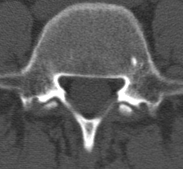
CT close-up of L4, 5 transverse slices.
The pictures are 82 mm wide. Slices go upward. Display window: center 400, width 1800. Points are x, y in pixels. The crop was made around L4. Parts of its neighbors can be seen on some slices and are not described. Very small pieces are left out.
Image 1, axial, parts of L4: right inferior articular process of L4 at (52, 104); left inferior articular process of L4 at (122, 109).
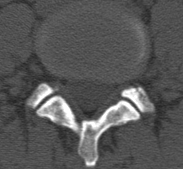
Image 2, axial, parts of L4: right lamina of L4 at (64, 115); left lamina of L4 at (114, 115); right inferior articular process of L4 at (47, 109); left inferior articular process of L4 at (130, 110); spinous process of L4 at (87, 149).
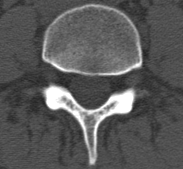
Image 3, axial, parts of L4: vertebral body of L4 at (94, 39); left pedicle of L4 at (133, 81); right lamina of L4 at (55, 97); left lamina and pars region of L4 at (123, 101); spinous process of L4 at (90, 136).
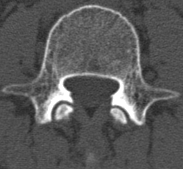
Image 4, axial, parts of L4: vertebral body of L4 at (92, 41); right pedicle of L4 at (47, 76); left pedicle of L4 at (135, 79); right transverse process of L4 at (26, 88); left transverse process of L4 at (154, 93); right superior articular process of L4 at (43, 111); left superior articular process of L4 at (137, 114); right lamina and pars region of L4 at (39, 92); left lamina and pars region of L4 at (140, 94).
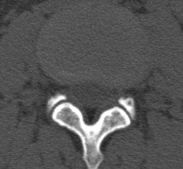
Image 5, axial, parts of L4: right superior articular process of L4 at (55, 98); left superior articular process of L4 at (128, 103).
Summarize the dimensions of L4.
- On image 4 the right pedicle is about 13 mm wide and the left pedicle about 12 mm.
- The interpedicular distance on image 4 is about 24 mm.
- The bony canal measures about 14 mm from front to back in the midline.